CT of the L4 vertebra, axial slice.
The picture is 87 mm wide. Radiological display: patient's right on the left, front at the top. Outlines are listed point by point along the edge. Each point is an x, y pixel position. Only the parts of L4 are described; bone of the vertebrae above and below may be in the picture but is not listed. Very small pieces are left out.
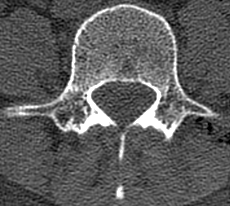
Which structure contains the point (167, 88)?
The left pedicle of L4.
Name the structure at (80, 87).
The right pedicle of L4.
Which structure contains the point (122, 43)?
The vertebral body of L4.
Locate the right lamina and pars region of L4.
Outline (93, 100) (115, 120) (118, 128) (96, 125) (86, 133) (76, 131) (69, 133) (61, 131) (49, 118) (55, 102) (93, 102).
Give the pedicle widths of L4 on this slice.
Widths on this slice: right pedicle about 10 mm, left pedicle about 10 mm.